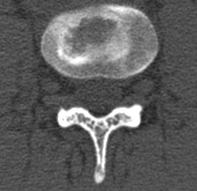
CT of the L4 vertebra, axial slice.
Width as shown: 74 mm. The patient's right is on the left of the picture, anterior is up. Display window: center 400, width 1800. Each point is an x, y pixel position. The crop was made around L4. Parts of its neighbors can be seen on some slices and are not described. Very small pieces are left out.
Of L4, the slice shows the vertebral body, both laminae and the spinous process.
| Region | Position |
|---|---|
| vertebral body of L4 | (131, 46) |
| right lamina of L4 | (75, 116) |
| left lamina of L4 | (124, 116) |
| spinous process of L4 | (100, 145) |